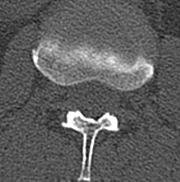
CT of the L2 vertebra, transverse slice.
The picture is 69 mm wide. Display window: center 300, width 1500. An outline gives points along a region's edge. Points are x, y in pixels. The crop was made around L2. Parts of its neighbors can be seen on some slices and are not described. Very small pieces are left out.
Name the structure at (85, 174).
The spinous process of L2.
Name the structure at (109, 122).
The left lamina of L2.
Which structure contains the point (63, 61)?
The vertebral body of L2.
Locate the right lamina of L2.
Outline 74,109 78,109 86,117 91,118 89,136 61,126 61,122 65,120 66,113.